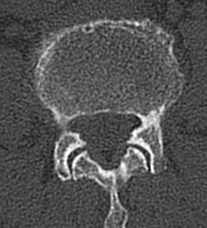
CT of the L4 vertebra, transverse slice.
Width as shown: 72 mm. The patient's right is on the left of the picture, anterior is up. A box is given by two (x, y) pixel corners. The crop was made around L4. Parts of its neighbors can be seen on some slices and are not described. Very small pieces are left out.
- The slice cuts L4 through the vertebral body, the left pedicle and both superior articular processes.
The vertebral body of L4 is at box (33, 18)-(184, 121).
The left pedicle of L4 is at box (137, 109)-(166, 128).
Position of the right superior articular process of L4: box (53, 131)-(87, 182).
The left superior articular process of L4 is at box (127, 128)-(169, 175).